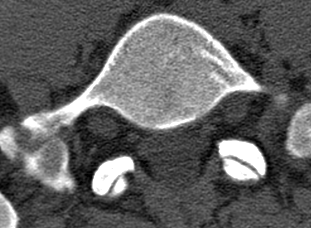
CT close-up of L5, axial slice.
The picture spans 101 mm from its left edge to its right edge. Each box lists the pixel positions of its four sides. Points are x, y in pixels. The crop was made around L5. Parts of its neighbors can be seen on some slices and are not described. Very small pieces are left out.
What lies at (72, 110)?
The right pedicle of L5.
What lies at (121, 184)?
The right inferior articular process of L5.
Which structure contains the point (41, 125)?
The right transverse process of L5.
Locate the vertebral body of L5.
Box left=83, top=14, right=253, bottom=129.